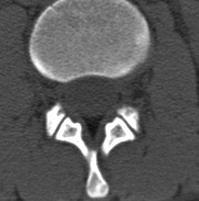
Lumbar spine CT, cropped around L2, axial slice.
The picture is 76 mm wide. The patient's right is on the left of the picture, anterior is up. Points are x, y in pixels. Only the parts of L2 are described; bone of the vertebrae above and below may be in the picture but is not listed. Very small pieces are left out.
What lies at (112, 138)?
The left lamina of L2.
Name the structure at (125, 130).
The left inferior articular process of L2.
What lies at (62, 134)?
The right inferior articular process of L2.
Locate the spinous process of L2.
(97, 187).
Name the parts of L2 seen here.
Both laminae, both inferior articular processes and the spinous process.